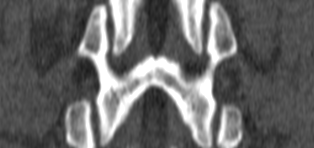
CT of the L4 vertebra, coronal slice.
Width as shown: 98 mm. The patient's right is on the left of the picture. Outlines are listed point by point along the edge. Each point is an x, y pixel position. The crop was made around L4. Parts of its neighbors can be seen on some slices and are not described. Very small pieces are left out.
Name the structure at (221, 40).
The left superior articular process of L4.
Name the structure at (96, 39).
The right superior articular process of L4.
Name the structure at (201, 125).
The left inferior articular process of L4.
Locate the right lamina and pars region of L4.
Outline (81, 40) (90, 53) (107, 53) (109, 63) (117, 75) (122, 75) (149, 53) (155, 56) (155, 88) (142, 96) (126, 121) (122, 122) (118, 110) (109, 101) (101, 98) (95, 100) (98, 91) (95, 69) (89, 60) (75, 57).